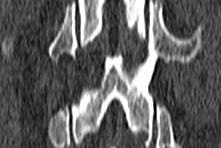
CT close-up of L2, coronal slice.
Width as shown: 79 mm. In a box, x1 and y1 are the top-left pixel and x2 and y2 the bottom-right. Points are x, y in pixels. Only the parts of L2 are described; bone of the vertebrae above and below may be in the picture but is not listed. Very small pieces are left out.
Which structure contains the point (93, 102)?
The right lamina and pars region of L2.
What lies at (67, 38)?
The right superior articular process of L2.
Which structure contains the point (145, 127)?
The left inferior articular process of L2.
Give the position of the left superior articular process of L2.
Box x1=147 y1=0 x2=170 y2=50.
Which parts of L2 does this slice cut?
Both transverse processes, both superior articular processes, both laminae with the pars regions and both inferior articular processes.